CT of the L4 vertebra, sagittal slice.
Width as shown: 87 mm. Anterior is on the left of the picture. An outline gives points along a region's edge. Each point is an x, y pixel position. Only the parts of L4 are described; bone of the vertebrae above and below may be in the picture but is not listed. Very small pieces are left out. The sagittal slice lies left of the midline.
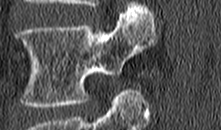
The vertebral body of L4 is at outline 79,24 89,24 96,33 84,61 90,98 81,105 65,107 27,107 20,103 30,66 14,33 39,26.
Position of the left pedicle of L4: outline 99,31 111,33 110,75 89,75 84,66 86,52.
The left superior articular process of L4 is at outline 128,4 134,4 137,10 135,25 138,30 143,25 139,11 141,7 147,6 154,13 157,42 142,52 120,45 114,34 117,18.
Position of the left lamina and pars region of L4: outline 114,30 116,39 121,45 133,50 140,50 127,62 121,75 114,77 110,75 111,31.
Of L4, the slice shows the vertebral body, the left pedicle, the left superior articular process and the left lamina and pars region.